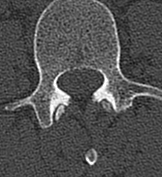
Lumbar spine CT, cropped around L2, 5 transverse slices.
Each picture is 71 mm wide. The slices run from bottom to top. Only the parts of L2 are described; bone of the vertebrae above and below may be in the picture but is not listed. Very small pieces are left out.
Image 1, axial, parts of L2: the right inferior articular process and the spinous process.
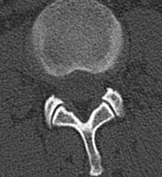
Image 2, axial, parts of L2: both laminae, both inferior articular processes and the spinous process.
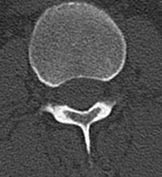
Image 3, axial, parts of L2: the vertebral body, both laminae and the spinous process.
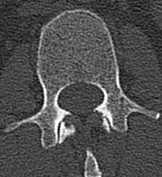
Image 4, axial, parts of L2: the vertebral body, both pedicles, both transverse processes, both superior articular processes and both laminae with the pars regions.
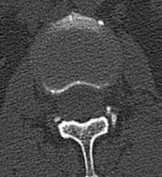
Image 5, axial, parts of L2: the vertebral body and the left superior articular process.
Summary: On image 4 the left pedicle is about 9 mm wide. The bony canal measures about 14 mm from front to back in the midline. The body is about 37 mm wide and 31 mm deep at mid-height.